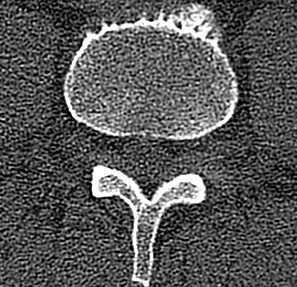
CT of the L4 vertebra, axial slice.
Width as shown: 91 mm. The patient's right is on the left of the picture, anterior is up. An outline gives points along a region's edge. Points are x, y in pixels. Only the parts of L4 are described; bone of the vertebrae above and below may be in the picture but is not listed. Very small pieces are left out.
Of L4, the slice shows the vertebral body, both laminae and the spinous process.
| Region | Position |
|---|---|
| vertebral body of L4 | outline 193,3 213,11 238,77 240,101 226,126 204,139 159,142 101,135 71,118 63,76 84,30 |
| right lamina of L4 | outline 100,163 123,171 144,189 145,222 133,222 128,208 117,198 91,197 90,170 |
| left lamina of L4 | outline 182,173 193,174 206,188 204,202 174,206 160,222 144,221 145,195 151,196 162,183 |
| spinous process of L4 | outline 133,221 160,222 154,245 155,271 149,286 130,280 130,233 |